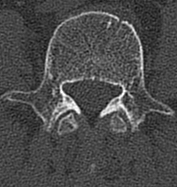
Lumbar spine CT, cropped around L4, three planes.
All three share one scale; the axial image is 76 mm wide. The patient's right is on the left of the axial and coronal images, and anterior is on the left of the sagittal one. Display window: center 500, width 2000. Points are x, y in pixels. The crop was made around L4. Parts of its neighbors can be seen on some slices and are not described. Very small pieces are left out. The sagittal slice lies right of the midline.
Image 1, axial, parts of L4: vertebral body of L4 at (92, 46); right pedicle of L4 at (49, 84); left pedicle of L4 at (135, 88); right transverse process of L4 at (17, 96); left transverse process of L4 at (153, 105); right superior articular process of L4 at (48, 119); left superior articular process of L4 at (134, 120); right lamina and pars region of L4 at (43, 102); left lamina and pars region of L4 at (138, 105).
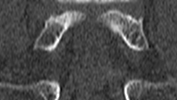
Image 2, coronal, parts of L4: vertebral body of L4 at (113, 17); right pedicle of L4 at (48, 39); left pedicle of L4 at (131, 31).
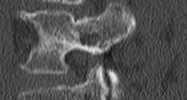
Image 3, sagittal, parts of L4: vertebral body of L4 at (55, 27); right pedicle of L4 at (83, 39); right superior articular process of L4 at (118, 22); right lamina and pars region of L4 at (103, 42); right inferior articular process of L4 at (116, 89).
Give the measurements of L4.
Summary: Widths on image 1: right pedicle about 10 mm, left pedicle about 11 mm. The interpedicular distance on image 1 is about 25 mm.